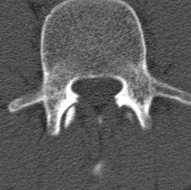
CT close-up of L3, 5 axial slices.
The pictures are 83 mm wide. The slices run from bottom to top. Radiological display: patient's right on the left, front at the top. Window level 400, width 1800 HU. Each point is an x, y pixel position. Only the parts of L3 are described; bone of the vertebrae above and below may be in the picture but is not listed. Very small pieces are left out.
Image 1, axial, parts of L3: right inferior articular process of L3 at (68, 120); spinous process of L3 at (97, 170).
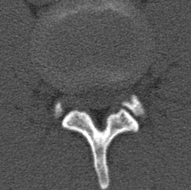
Image 2, axial, parts of L3: right lamina of L3 at (81, 122); left lamina of L3 at (115, 124); right inferior articular process of L3 at (64, 123); left inferior articular process of L3 at (132, 124); spinous process of L3 at (99, 149).
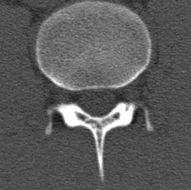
Image 3, axial, parts of L3: vertebral body of L3 at (88, 45); right lamina of L3 at (73, 116); left lamina of L3 at (122, 114); spinous process of L3 at (99, 140).
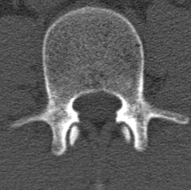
Image 4, axial, parts of L3: vertebral body of L3 at (90, 49); right pedicle of L3 at (53, 99); left pedicle of L3 at (136, 96); right transverse process of L3 at (37, 117); left transverse process of L3 at (180, 118); right superior articular process of L3 at (60, 127); left superior articular process of L3 at (139, 129); right lamina and pars region of L3 at (51, 113); left lamina and pars region of L3 at (143, 111).
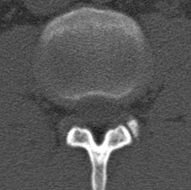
Image 5, axial, parts of L3: vertebral body of L3 at (103, 50); left superior articular process of L3 at (132, 123).
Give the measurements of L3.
Widths on image 4: right pedicle about 12 mm, left pedicle about 11 mm. The interpedicular distance on image 4 is about 19 mm. The bony canal measures about 12 mm from front to back in the midline. The body is about 44 mm wide and 37 mm deep at mid-height.